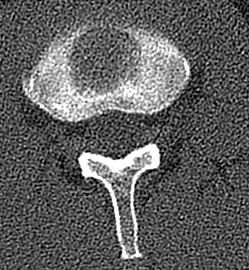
CT close-up of L2, axial slice.
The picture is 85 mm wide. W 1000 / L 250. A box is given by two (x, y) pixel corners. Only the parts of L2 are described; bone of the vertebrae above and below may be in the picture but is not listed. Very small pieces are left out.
Position of the vertebral body of L2: box (20, 21)-(191, 123).
Right lamina of L2: box (77, 151)-(123, 186).
Position of the left lamina of L2: box (120, 143)-(162, 187).
Spinous process of L2: box (105, 186)-(143, 260).
- The slice cuts L2 through the vertebral body, both laminae and the spinous process.